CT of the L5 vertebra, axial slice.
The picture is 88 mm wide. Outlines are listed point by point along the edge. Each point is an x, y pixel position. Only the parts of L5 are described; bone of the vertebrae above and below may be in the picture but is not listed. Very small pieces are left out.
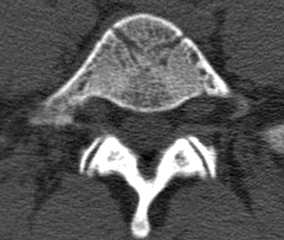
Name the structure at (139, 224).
The spinous process of L5.
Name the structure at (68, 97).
The right pedicle of L5.
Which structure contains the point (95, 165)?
The right inferior articular process of L5.
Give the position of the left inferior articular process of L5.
Outline 186,139 202,156 207,170 205,178 192,176 188,172 181,153 181,140.
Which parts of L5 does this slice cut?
The vertebral body, both pedicles, the right transverse process, both laminae with the pars regions, both inferior articular processes and the spinous process.